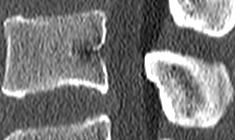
Lumbar spine CT, cropped around L4, sagittal slice.
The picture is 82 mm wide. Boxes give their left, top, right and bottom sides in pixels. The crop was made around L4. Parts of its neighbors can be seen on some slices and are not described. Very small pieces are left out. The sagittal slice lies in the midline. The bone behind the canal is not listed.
- The slice cuts L4 through the vertebral body.
- The body is about 30 mm high at the front, 26 mm centrally and 30 mm at the back.
- Midline anteroposterior diameter of the bony canal: about 13 mm.
Vertebral body of L4: box left=0, top=10, right=110, bottom=99.